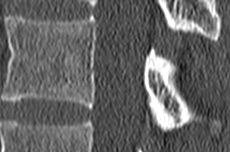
Lumbar spine CT, cropped around L1, sagittal slice.
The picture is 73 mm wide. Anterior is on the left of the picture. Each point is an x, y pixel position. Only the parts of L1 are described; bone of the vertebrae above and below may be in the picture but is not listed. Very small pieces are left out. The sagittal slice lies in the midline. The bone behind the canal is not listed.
Parts of L1 on this slice: the vertebral body. Body height: about 27 mm anterior, 24 mm central, 29 mm posterior. The bony canal measures about 16 mm from front to back in the midline.
{"vertebral body of L1": "(45, 59)"}